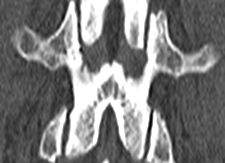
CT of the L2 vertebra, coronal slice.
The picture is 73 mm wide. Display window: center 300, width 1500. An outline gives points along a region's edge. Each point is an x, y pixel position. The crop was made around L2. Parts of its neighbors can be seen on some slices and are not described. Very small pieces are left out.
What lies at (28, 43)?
The right transverse process of L2.
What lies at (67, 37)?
The right superior articular process of L2.
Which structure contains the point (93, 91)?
The right lamina and pars region of L2.
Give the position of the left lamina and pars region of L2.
Outline 170,35 174,44 184,53 186,74 179,79 166,74 156,76 149,95 152,112 141,117 130,149 125,149 120,142 114,116 114,61 119,60 123,64 128,76 136,79 141,74 146,54 154,55 161,51.
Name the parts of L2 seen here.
Both transverse processes, both superior articular processes, both laminae with the pars regions and both inferior articular processes.